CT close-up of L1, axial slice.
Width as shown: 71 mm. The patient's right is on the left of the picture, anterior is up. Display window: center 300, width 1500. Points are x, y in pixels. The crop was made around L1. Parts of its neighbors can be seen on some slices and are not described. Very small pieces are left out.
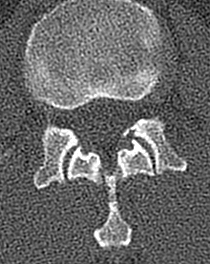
Findings: The slice cuts L1 through both laminae, both inferior articular processes and the spinous process.
Position of the right lamina of L1: (90, 169).
Position of the left lamina of L1: (126, 160).
Right inferior articular process of L1: (75, 161).
Position of the left inferior articular process of L1: (145, 161).
Spinous process of L1: (116, 232).